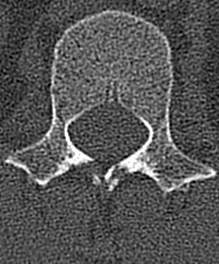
CT of the L1 vertebra, axial slice.
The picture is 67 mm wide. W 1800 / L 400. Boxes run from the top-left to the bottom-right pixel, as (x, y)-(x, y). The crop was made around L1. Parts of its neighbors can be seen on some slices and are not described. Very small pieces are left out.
Parts of L1 on this slice: the vertebral body, both pedicles, both transverse processes, the left superior articular process and both laminae with the pars regions. Widths on this slice: right pedicle about 6 mm, left pedicle about 7 mm. The interpedicular distance on this slice is about 24 mm.
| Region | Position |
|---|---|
| vertebral body of L1 | box (48, 10)-(176, 123) |
| right pedicle of L1 | box (36, 118)-(72, 144) |
| left pedicle of L1 | box (143, 120)-(173, 146) |
| right transverse process of L1 | box (4, 146)-(33, 175) |
| left transverse process of L1 | box (184, 157)-(217, 184) |
| left superior articular process of L1 | box (155, 181)-(176, 199) |
| right lamina and pars region of L1 | box (28, 142)-(94, 183); box (93, 170)-(108, 185) |
| left lamina and pars region of L1 | box (108, 145)-(187, 190) |